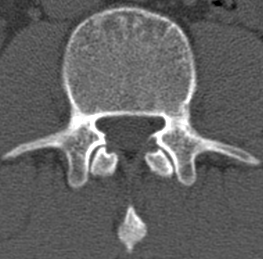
Lumbar spine CT, cropped around L3, transverse slice.
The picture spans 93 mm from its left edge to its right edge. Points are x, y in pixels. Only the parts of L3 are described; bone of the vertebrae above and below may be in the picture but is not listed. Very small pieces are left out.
Vertebral body of L3: (121, 61).
Right pedicle of L3: (80, 119).
Left pedicle of L3: (178, 121).
Right transverse process of L3: (53, 140).
Position of the left transverse process of L3: (239, 154).
Position of the right superior articular process of L3: (77, 176).
Position of the left superior articular process of L3: (186, 173).
Right lamina and pars region of L3: (68, 137).
Left lamina and pars region of L3: (190, 139).
- Parts of L3 on this slice: the vertebral body, both pedicles, both transverse processes, both superior articular processes and both laminae with the pars regions.
- Widths on this slice: right pedicle about 10 mm, left pedicle about 10 mm.